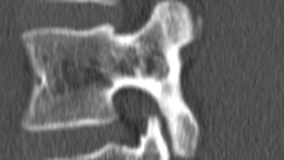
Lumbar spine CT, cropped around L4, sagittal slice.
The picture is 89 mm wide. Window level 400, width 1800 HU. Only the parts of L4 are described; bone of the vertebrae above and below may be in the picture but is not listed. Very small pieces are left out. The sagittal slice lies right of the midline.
- The slice cuts L4 through the vertebral body, the right pedicle, the right superior articular process, the right lamina and pars region and the right inferior articular process.